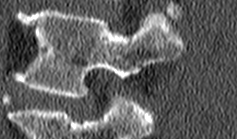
CT close-up of L4, sagittal slice.
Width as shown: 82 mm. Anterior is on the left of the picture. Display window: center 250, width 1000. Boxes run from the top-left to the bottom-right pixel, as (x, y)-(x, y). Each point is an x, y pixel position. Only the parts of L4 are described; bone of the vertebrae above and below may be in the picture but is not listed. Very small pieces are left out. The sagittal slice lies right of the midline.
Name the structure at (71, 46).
The vertebral body of L4.
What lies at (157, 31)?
The right superior articular process of L4.
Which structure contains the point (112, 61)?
The right pedicle of L4.
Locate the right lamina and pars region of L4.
Box (120, 32)-(163, 78).